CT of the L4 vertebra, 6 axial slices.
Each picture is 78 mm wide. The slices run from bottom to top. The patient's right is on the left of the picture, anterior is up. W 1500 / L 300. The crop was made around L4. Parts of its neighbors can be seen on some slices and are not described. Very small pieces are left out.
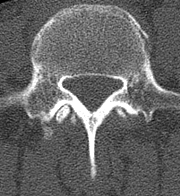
Image 1, axial, parts of L4: the right inferior articular process.
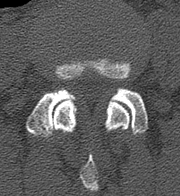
Image 2, axial, parts of L4: both laminae, both inferior articular processes and the spinous process.
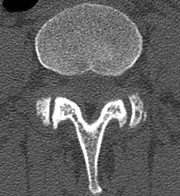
Image 3, axial, parts of L4: the vertebral body, both laminae, both inferior articular processes and the spinous process.
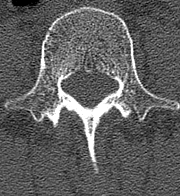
Image 4, axial, parts of L4: the vertebral body, both pedicles, both transverse processes, both laminae with the pars regions and the spinous process.
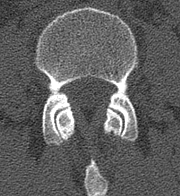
Image 5, axial, parts of L4: the vertebral body, both pedicles and both superior articular processes.
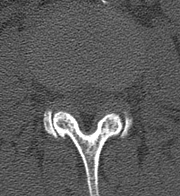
Image 6, axial, parts of L4: both superior articular processes.
On image 4 the right pedicle is about 10 mm wide and the left pedicle about 9 mm. On image 4 the pedicles lie about 24 mm apart. The bony canal measures about 15 mm from front to back in the midline. The body is about 42 mm wide and 29 mm deep at mid-height.